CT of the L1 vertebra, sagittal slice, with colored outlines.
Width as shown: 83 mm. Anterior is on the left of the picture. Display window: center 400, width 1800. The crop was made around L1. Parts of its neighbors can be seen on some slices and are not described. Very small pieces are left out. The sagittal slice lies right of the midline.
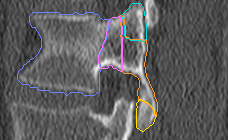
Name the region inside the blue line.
The vertebral body of L1.
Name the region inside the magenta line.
The right pedicle of L1.
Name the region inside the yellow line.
The right inferior articular process of L1.
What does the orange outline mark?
The right lamina and pars region of L1.
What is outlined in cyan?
The right superior articular process of L1.